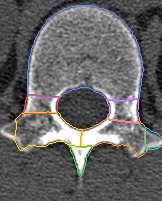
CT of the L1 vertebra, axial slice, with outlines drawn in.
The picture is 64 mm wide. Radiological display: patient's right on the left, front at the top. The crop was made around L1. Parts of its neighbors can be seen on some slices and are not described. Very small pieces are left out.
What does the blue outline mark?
The vertebral body of L1.
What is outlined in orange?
The left lamina and pars region of L1.
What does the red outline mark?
The right pedicle of L1.
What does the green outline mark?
The spinous process of L1.
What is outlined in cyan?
The left transverse process of L1.
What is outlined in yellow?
The right lamina and pars region of L1.
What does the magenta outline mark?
The left pedicle of L1.